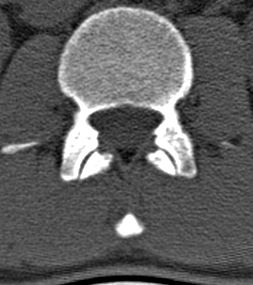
CT of the L3 vertebra, transverse slice.
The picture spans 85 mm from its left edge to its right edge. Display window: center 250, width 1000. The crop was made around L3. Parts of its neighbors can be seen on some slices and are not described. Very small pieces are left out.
- The slice cuts L3 through the vertebral body, both pedicles, the right transverse process, both superior articular processes and both laminae with the pars regions.